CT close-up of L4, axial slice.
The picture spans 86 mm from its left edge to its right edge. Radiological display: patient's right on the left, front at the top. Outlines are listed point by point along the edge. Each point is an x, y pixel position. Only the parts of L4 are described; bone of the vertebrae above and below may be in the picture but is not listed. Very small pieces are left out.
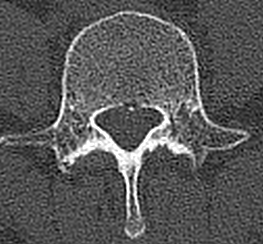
Position of the vertebral body of L4: outline 120,8 160,14 191,37 202,100 162,114 97,115 60,102 70,40 90,20.
The right pedicle of L4 is at outline 60,102 68,102 95,112 98,115 96,119 98,126 88,129 55,129 52,131 49,125 58,114.
The left pedicle of L4 is at outline 198,100 204,102 206,113 210,117 208,129 160,124 163,112 181,108.
The right transverse process of L4 is at outline 49,126 52,130 52,138 49,145 44,148 6,146 0,143 2,135 31,133.
Position of the left transverse process of L4: outline 210,120 233,129 243,129 251,138 230,150 212,152 208,145.
Position of the right lamina and pars region of L4: outline 98,126 108,131 120,145 131,149 131,170 118,170 114,157 104,152 95,152 60,170 56,156 47,147 52,131.
The left lamina and pars region of L4 is at outline 157,124 206,127 212,151 206,162 200,168 191,168 186,156 173,156 165,148 159,148 144,157 142,168 131,168 131,149.
Spinous process of L4: outline 131,168 141,168 139,200 148,224 145,235 139,239 129,239 124,233 124,188 118,170.
Parts of L4 on this slice: the vertebral body, both pedicles, both transverse processes, both laminae with the pars regions and the spinous process. On this slice the right pedicle is about 12 mm wide and the left pedicle about 14 mm. The interpedicular distance on this slice is about 22 mm.